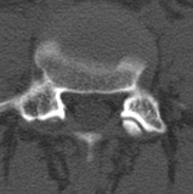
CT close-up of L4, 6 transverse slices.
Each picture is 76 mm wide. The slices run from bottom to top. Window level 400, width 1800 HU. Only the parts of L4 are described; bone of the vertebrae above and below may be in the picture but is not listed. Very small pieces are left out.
Image 1, axial, parts of L4: the left inferior articular process.
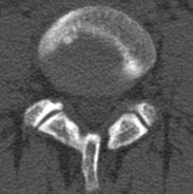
Image 2, axial, parts of L4: the vertebral body, both laminae, both inferior articular processes and the spinous process.
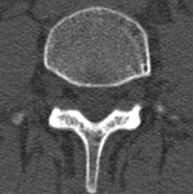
Image 3, axial, parts of L4: the vertebral body, both laminae and the spinous process.
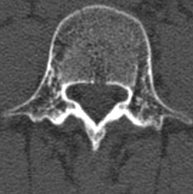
Image 4, axial, parts of L4: the vertebral body, both pedicles, both transverse processes and both laminae with the pars regions.
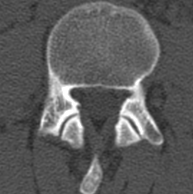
Image 5, axial, parts of L4: the vertebral body, both pedicles, both superior articular processes and both laminae with the pars regions.
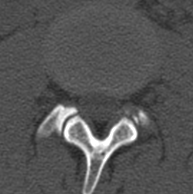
Image 6, axial, parts of L4: both superior articular processes.
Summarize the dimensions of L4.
Summary: Widths on image 4: right pedicle about 12 mm, left pedicle about 11 mm. On image 4 the pedicles lie about 23 mm apart. The bony canal measures about 14 mm from front to back in the midline. The vertebral body measures about 42 mm across at its waist and 31 mm from front to back.